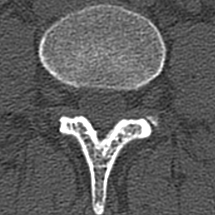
CT of the L4 vertebra, axial slice.
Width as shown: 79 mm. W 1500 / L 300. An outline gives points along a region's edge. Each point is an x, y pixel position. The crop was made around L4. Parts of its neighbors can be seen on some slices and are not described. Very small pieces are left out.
Position of the vertebral body of L4: outline 94,3 121,4 160,28 168,62 139,91 70,88 39,62 43,32 58,17.
Right lamina of L4: outline 64,115 83,116 95,128 101,140 100,159 84,159 78,143 59,134 59,117.
The left lamina of L4 is at outline 122,118 146,118 152,125 152,134 147,139 130,142 116,159 102,159 101,139.
Position of the spinous process of L4: outline 100,158 116,159 107,187 109,190 107,208 103,214 96,214 91,209 89,172 85,159.
Of L4, the slice shows the vertebral body, both laminae and the spinous process.